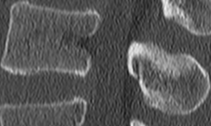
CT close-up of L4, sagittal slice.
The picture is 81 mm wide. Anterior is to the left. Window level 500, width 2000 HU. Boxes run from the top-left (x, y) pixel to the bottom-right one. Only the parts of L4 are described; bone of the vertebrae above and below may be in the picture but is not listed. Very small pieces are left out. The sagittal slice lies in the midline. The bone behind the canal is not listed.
{"vertebral body of L4": "box (0, 0) to (102, 79)"}
Parts of L4 on this slice: the vertebral body. Body height: about 28 mm anterior, 24 mm central, 28 mm posterior. The bony canal measures about 14 mm from front to back in the midline.